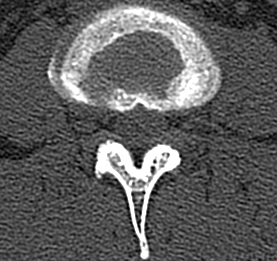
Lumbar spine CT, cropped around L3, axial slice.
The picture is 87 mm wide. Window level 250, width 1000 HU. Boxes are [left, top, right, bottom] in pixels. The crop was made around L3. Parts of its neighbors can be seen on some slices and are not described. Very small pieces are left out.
Position of the vertebral body of L3: box [47, 2, 221, 114].
Right lamina of L3: box [94, 140, 140, 184].
Left lamina of L3: box [140, 143, 181, 183].
The spinous process of L3 is at box [122, 181, 155, 259].
Findings: The slice cuts L3 through the vertebral body, both laminae and the spinous process.